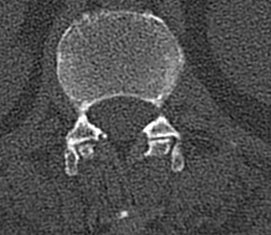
CT close-up of L1, transverse slice.
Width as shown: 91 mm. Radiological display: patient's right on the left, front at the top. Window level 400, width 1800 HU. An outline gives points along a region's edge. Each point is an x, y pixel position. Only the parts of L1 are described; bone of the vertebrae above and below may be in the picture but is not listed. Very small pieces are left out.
Parts of L1 on this slice: the vertebral body, the right pedicle and both superior articular processes.
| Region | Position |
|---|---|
| vertebral body of L1 | outline (103, 8) (153, 10) (179, 38) (186, 71) (160, 105) (127, 98) (77, 105) (58, 88) (58, 36) (83, 11) |
| right pedicle of L1 | outline (76, 103) (90, 105) (87, 118) (78, 118) |
| right superior articular process of L1 | outline (80, 119) (87, 119) (102, 131) (98, 139) (89, 140) (82, 146) (77, 166) (78, 173) (75, 176) (68, 176) (64, 172) (68, 132) |
| left superior articular process of L1 | outline (159, 117) (166, 118) (176, 129) (177, 136) (172, 138) (168, 144) (172, 148) (177, 146) (180, 151) (184, 159) (184, 168) (181, 171) (172, 171) (171, 154) (167, 151) (167, 146) (156, 139) (148, 138) (145, 134) (145, 125) |